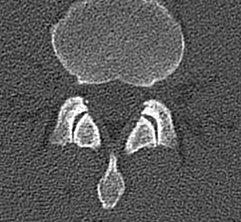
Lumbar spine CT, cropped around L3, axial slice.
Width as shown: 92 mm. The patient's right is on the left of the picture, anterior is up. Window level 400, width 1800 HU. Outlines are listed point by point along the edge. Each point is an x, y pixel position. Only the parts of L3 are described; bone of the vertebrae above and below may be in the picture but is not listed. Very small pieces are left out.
Parts of L3 on this slice: both laminae, both inferior articular processes and the spinous process.
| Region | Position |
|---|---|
| right lamina of L3 | outline 96,124 100,131 101,147 96,151 80,148 |
| left lamina of L3 | outline 136,125 147,148 127,156 124,152 125,142 |
| right inferior articular process of L3 | outline 85,115 91,117 95,125 85,142 78,147 69,143 68,137 77,121 |
| left inferior articular process of L3 | outline 140,116 149,119 155,126 160,144 156,148 149,149 146,147 136,128 |
| spinous process of L3 | outline 111,161 117,164 126,188 116,207 107,210 99,201 97,184 |